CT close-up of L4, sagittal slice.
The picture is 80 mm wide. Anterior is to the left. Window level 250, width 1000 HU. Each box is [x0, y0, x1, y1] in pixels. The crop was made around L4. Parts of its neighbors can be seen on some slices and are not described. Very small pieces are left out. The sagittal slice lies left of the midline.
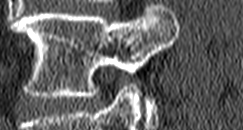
- Parts of L4 on this slice: the vertebral body, the left pedicle, the left superior articular process, the left lamina and pars region and the left inferior articular process.
Vertebral body of L4: box [8, 2, 112, 99].
Position of the left pedicle of L4: box [101, 20, 129, 69].
The left superior articular process of L4 is at box [133, 2, 180, 54].
Position of the left lamina and pars region of L4: box [125, 21, 154, 75].
Position of the left inferior articular process of L4: box [144, 95, 158, 128].